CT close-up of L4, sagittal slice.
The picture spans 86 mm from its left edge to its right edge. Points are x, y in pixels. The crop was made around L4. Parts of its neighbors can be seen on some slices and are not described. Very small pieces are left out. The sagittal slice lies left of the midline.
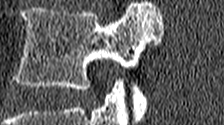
- Parts of L4 on this slice: the vertebral body, the left pedicle, the left superior articular process, the left lamina and pars region and the left inferior articular process.
Position of the vertebral body of L4: (56, 52).
Left pedicle of L4: (102, 40).
Left superior articular process of L4: (141, 24).
Position of the left lamina and pars region of L4: (128, 57).
Left inferior articular process of L4: (139, 101).